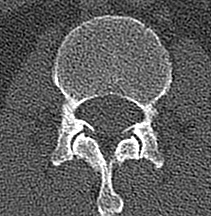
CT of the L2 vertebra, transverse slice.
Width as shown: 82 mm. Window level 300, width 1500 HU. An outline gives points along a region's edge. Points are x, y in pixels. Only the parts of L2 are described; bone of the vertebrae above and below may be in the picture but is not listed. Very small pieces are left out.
Of L2, the slice shows the vertebral body, both pedicles and both superior articular processes.
{"vertebral body of L2": "outline (99, 14) (143, 20) (170, 51) (174, 82) (154, 108) (139, 109) (115, 97) (63, 105) (48, 63) (72, 26)", "right pedicle of L2": "outline (67, 103) (79, 106) (74, 112) (71, 111) (62, 112) (61, 106)", "left pedicle of L2": "outline (148, 107) (154, 107) (157, 110) (157, 115) (152, 118) (146, 118) (140, 108)", "right superior articular process of L2": "outline (69, 116) (76, 116) (87, 121) (94, 130) (86, 127) (74, 138) (72, 143) (74, 159) (72, 161) (65, 162) (60, 166) (53, 166) (51, 155) (57, 141) (57, 127) (62, 118)", "left superior articular process of L2": "outline (142, 120) (151, 123) (158, 134) (159, 148) (165, 162) (161, 169) (155, 169) (142, 157) (140, 140) (130, 131) (125, 132) (128, 126)"}